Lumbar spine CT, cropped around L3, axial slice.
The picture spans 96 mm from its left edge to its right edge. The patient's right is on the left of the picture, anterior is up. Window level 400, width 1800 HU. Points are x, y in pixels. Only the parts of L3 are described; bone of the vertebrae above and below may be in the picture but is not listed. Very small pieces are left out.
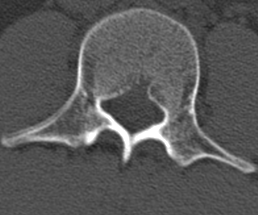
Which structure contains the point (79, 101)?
The right pedicle of L3.
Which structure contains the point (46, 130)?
The right transverse process of L3.
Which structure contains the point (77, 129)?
The right lamina and pars region of L3.
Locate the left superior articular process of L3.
(178, 159).
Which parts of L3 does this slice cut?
The vertebral body, both pedicles, both transverse processes, the left superior articular process, both laminae with the pars regions and the spinous process.
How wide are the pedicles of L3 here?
Widths on this slice: right pedicle about 12 mm, left pedicle about 13 mm.